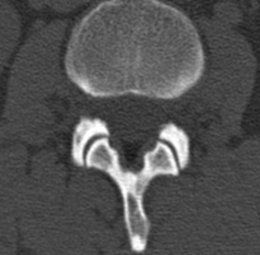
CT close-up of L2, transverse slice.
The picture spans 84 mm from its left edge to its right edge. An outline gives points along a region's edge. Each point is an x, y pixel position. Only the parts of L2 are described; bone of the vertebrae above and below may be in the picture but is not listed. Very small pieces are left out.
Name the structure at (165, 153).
The left inferior articular process of L2.
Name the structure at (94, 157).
The right inferior articular process of L2.
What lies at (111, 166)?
The right lamina of L2.
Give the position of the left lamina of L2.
Outline (155, 147) (168, 176) (157, 177) (146, 189) (135, 186) (135, 172) (141, 169) (142, 156).